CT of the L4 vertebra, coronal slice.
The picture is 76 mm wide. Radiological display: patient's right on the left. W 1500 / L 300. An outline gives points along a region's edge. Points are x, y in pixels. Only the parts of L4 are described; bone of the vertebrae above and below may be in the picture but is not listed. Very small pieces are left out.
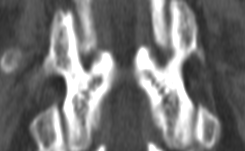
{"right transverse process of L4": "outline 11,48 21,49 25,62 18,73 3,74 0,71 0,57", "right superior articular process of L4": "outline 56,9 70,9 75,14 82,44 76,55 62,57 50,49 49,28", "left superior articular process of L4": "outline 169,0 186,0 196,14 198,39 191,50 177,50 168,43", "right lamina and pars region of L4": "outline 49,46 57,55 63,57 80,53 87,69 97,52 109,50 113,53 121,74 105,98 100,125 92,132 84,113 63,103 65,85 60,76 52,75 38,85 31,84 31,75 43,61", "left lamina and pars region of L4": "outline 198,39 204,60 192,56 183,68 184,82 193,103 172,107 159,127 151,117 144,92 134,80 135,51 140,45 149,47 157,63 162,67 171,54 171,48 190,50", "right inferior articular process of L4": "outline 63,102 81,109 88,118 94,139 86,150 68,150", "left inferior articular process of L4": "outline 190,103 195,106 193,143 185,148 170,147 160,130 164,116 171,107"}
Parts of L4 on this slice: the right transverse process, both superior articular processes, both laminae with the pars regions and both inferior articular processes.